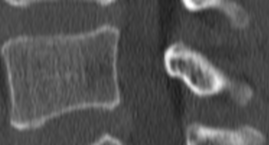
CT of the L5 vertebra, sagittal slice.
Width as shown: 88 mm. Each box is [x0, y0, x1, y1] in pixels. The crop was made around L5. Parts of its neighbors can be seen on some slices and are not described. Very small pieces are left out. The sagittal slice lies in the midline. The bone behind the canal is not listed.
- The slice cuts L5 through the vertebral body.
- The body is about 31 mm high at the front, 26 mm centrally and 28 mm at the back.
- The bony canal measures about 14 mm from front to back in the midline.
Position of the vertebral body of L5: box [0, 23, 124, 131].